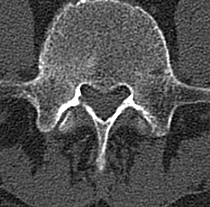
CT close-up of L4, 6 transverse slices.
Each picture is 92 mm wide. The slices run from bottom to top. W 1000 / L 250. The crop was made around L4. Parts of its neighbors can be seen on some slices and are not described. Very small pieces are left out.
Image 1, axial, parts of L4: both inferior articular processes.
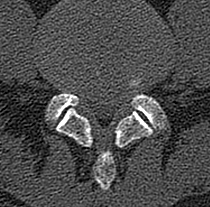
Image 2, axial, parts of L4: both laminae, both inferior articular processes and the spinous process.
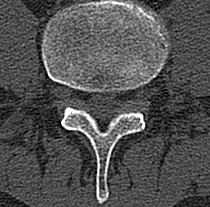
Image 3, axial, parts of L4: the vertebral body, both laminae and the spinous process.
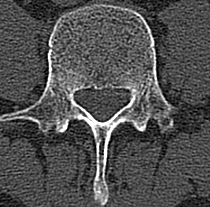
Image 4, axial, parts of L4: the vertebral body, both pedicles, the right transverse process, both laminae with the pars regions and the spinous process.
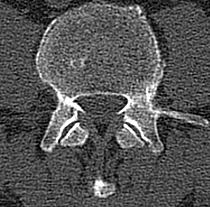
Image 5, axial, parts of L4: the vertebral body, both pedicles, the left transverse process, both superior articular processes and the left lamina and pars region.
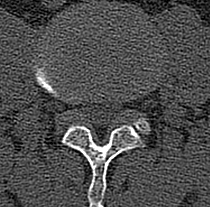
Image 6, axial, parts of L4: the left superior articular process.
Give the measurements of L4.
Summary: Widths on image 4: right pedicle about 13 mm, left pedicle about 14 mm. On image 4 the pedicles lie about 24 mm apart. Midline anteroposterior diameter of the bony canal: about 13 mm. The body is about 48 mm wide and 38 mm deep at mid-height.